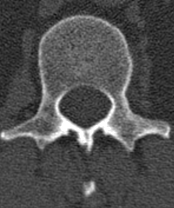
Lumbar spine CT, cropped around L1, three planes.
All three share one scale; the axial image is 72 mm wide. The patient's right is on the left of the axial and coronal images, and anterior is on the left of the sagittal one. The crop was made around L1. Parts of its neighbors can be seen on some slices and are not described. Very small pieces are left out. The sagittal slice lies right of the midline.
Image 1, axial, parts of L1: the vertebral body, both pedicles, both transverse processes, the left superior articular process, both laminae with the pars regions and the spinous process.
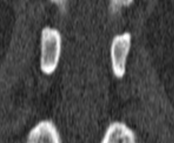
Image 2, coronal, parts of L1: both pedicles.
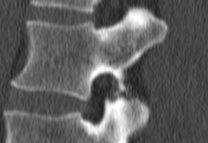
Image 3, sagittal, parts of L1: the vertebral body, the right pedicle, the right superior articular process, the right lamina and pars region and the right inferior articular process.
Widths on image 1: right pedicle about 8 mm, left pedicle about 7 mm. The interpedicular distance on image 1 is about 20 mm. The bony canal measures about 16 mm from front to back in the midline.